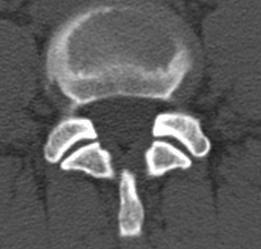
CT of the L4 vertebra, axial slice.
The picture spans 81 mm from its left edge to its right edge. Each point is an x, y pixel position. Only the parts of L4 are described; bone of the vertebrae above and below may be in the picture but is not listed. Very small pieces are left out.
The slice cuts L4 through both laminae, both inferior articular processes and the spinous process.
The right lamina of L4 appears in 2 pieces: (105, 170); (125, 174).
The left lamina of L4 is at (153, 170).
Position of the right inferior articular process of L4: (87, 156).
The left inferior articular process of L4 is at (168, 155).
Position of the spinous process of L4: (131, 215).